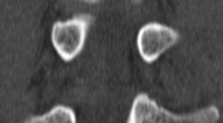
CT close-up of L3, coronal slice.
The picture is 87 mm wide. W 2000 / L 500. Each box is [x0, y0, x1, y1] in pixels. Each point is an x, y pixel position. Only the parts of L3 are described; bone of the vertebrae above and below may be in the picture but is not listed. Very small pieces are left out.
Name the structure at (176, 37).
The left transverse process of L3.
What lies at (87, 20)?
The vertebral body of L3.
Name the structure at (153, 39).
The left pedicle of L3.
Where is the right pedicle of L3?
Box [51, 19, 88, 63].
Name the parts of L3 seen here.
The vertebral body, both pedicles and the left transverse process.
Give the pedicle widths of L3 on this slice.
Widths on this slice: right pedicle about 14 mm, left pedicle about 14 mm.